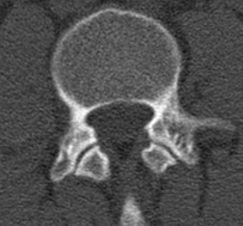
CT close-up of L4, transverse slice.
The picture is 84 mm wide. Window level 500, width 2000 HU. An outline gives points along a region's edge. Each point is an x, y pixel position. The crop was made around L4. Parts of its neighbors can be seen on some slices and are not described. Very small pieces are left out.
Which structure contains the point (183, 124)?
The left lamina and pars region of L4.
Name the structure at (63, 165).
The right superior articular process of L4.
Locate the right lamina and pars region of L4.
Outline 74,129 77,129 77,131 72,133 62,145 60,154 57,157 58,154 58,147 56,139 59,138 62,135 61,133 62,132 64,132 66,130 70,131.
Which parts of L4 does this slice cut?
The vertebral body, both pedicles, both transverse processes, both superior articular processes and both laminae with the pars regions.
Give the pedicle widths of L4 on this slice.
Widths on this slice: right pedicle about 7 mm, left pedicle about 10 mm.